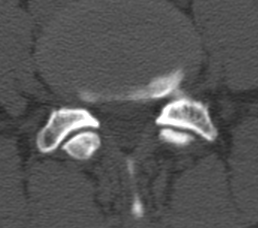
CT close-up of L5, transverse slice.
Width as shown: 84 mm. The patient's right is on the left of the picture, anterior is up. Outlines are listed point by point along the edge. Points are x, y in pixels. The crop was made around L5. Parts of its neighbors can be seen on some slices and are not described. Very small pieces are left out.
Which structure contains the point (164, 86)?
The vertebral body of L5.
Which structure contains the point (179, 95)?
The left pedicle of L5.
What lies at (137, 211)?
The spinous process of L5.
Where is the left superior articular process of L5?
Outline (167, 102) (192, 102) (206, 106) (218, 129) (218, 139) (206, 142) (191, 130) (156, 125) (155, 119).
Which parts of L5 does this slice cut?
The vertebral body, the left pedicle, both superior articular processes and the spinous process.